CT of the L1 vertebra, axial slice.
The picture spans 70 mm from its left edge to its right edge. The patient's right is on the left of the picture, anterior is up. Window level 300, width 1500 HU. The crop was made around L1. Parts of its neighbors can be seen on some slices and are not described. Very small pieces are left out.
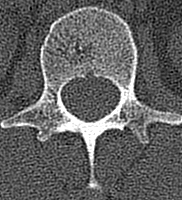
Parts of L1 on this slice: the vertebral body, both pedicles, both transverse processes, both laminae with the pars regions and the spinous process. Widths on this slice: right pedicle about 7 mm, left pedicle about 5 mm. On this slice the pedicles lie about 22 mm apart.